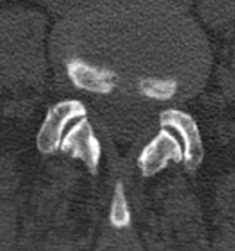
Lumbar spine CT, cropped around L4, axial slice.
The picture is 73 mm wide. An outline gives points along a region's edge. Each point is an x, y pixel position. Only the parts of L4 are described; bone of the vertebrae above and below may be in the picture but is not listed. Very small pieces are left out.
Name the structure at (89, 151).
The right lamina of L4.
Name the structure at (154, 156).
The left lamina of L4.
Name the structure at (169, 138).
The left inferior articular process of L4.
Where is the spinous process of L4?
Outline (121, 186) (125, 188) (129, 199) (130, 222) (126, 229) (120, 230) (119, 234) (115, 229) (111, 229) (112, 225) (107, 220) (107, 208) (110, 206) (111, 198) (116, 197) (114, 188).
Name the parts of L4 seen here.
Both laminae, both inferior articular processes and the spinous process.